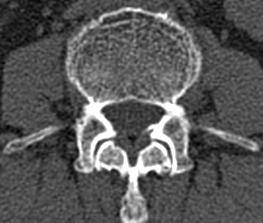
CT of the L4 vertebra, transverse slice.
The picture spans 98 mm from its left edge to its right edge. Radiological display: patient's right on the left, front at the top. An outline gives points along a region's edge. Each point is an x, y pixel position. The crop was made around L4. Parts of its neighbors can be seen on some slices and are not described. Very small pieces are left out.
Of L4, the slice shows the vertebral body, both pedicles, both transverse processes, both superior articular processes and both laminae with the pars regions.
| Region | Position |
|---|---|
| vertebral body of L4 | outline 117,3 159,10 202,39 203,74 178,102 99,106 67,83 64,36 |
| right pedicle of L4 | outline 85,101 108,105 102,112 104,116 95,116 88,121 77,120 |
| left pedicle of L4 | outline 176,101 182,105 186,118 162,118 164,110 159,104 |
| right transverse process of L4 | outline 67,123 75,123 74,129 61,129 24,152 14,155 2,153 3,144 14,136 37,131 47,125 65,125 |
| left transverse process of L4 | outline 190,123 252,138 259,143 261,151 246,152 204,131 190,129 |
| right superior articular process of L4 | outline 105,115 114,125 116,136 112,140 102,140 97,145 93,157 93,173 79,173 73,168 77,157 76,141 79,139 79,131 92,117 |
| left superior articular process of L4 | outline 160,118 177,118 187,133 189,156 194,165 182,174 173,175 169,147 160,140 149,139 148,125 |
| right lamina and pars region of L4 | outline 77,120 85,120 87,121 80,130 79,132 79,140 76,141 76,134 74,131 74,124 |
| left lamina and pars region of L4 | outline 179,118 187,118 190,121 189,139 184,128 178,119 |